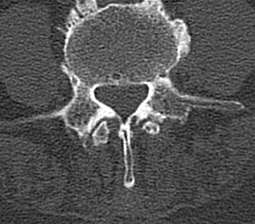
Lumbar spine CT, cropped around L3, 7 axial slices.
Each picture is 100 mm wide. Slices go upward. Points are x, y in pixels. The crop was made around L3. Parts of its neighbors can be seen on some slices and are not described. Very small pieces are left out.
Image 1, axial, parts of L3: right inferior articular process of L3 at (99, 138); left inferior articular process of L3 at (146, 126).
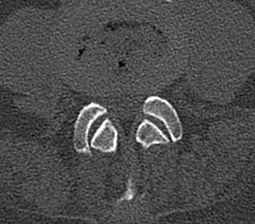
Image 2, axial, parts of L3: right lamina of L3 at (111, 145); left lamina of L3 at (140, 136); right inferior articular process of L3 at (98, 140); left inferior articular process of L3 at (153, 131); spinous process of L3 at (129, 194).
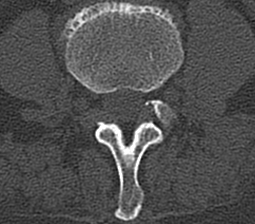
Image 3, axial, parts of L3: vertebral body of L3 at (109, 47); right lamina of L3 at (110, 135); left lamina of L3 at (146, 134); spinous process of L3 at (130, 196).
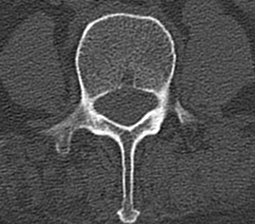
Image 4, axial, parts of L3: vertebral body of L3 at (117, 51); right pedicle of L3 at (87, 101); left pedicle of L3 at (163, 96); right transverse process of L3 at (53, 132); left transverse process of L3 at (191, 116); right lamina and pars region of L3 at (98, 124); left lamina and pars region of L3 at (150, 124); spinous process of L3 at (127, 213).
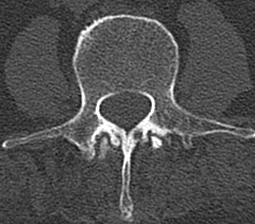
Image 5, axial, parts of L3: vertebral body of L3 at (123, 53); right pedicle of L3 at (90, 104); left pedicle of L3 at (163, 100); right transverse process of L3 at (58, 131); left transverse process of L3 at (200, 126); right superior articular process of L3 at (87, 148); right lamina and pars region of L3 at (80, 129); left lamina and pars region of L3 at (162, 124); spinous process of L3 at (125, 201).
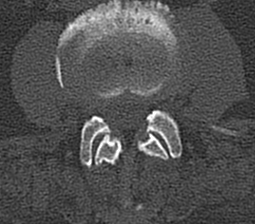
Image 6, axial, parts of L3: vertebral body of L3 at (144, 32); left transverse process of L3 at (219, 129); right superior articular process of L3 at (93, 127); left superior articular process of L3 at (160, 122).
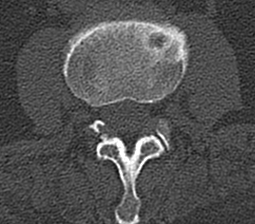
Image 7, axial, parts of L3: right superior articular process of L3 at (94, 126); left superior articular process of L3 at (163, 131).
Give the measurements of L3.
On image 5 the right pedicle is about 8 mm wide and the left pedicle about 10 mm. On image 5 the pedicles lie about 20 mm apart. The bony canal measures about 14 mm from front to back in the midline. The vertebral body measures about 40 mm across at its waist and 30 mm from front to back.